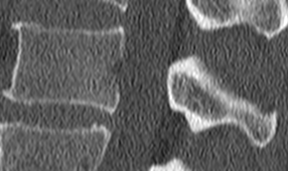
CT close-up of L2, sagittal slice.
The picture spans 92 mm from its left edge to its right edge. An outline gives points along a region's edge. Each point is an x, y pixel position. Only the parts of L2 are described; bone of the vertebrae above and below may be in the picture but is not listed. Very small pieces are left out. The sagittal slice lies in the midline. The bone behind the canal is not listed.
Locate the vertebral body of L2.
Outline 12,22 92,29 124,24 127,44 118,111 107,114 79,104 27,107 3,97 16,53.
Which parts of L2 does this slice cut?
The vertebral body.
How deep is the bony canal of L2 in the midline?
Midline anteroposterior diameter of the bony canal: about 15 mm.